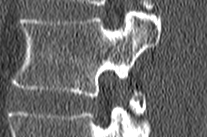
CT close-up of L2, sagittal slice.
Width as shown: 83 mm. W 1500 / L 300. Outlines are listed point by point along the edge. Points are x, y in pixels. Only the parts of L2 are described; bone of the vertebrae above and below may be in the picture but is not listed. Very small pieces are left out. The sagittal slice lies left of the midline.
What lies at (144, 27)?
The left superior articular process of L2.
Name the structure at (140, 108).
The left inferior articular process of L2.
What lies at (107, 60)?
The left pedicle of L2.
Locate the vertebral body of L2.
Outline 72,16 98,17 105,29 98,95 25,91 13,85 26,53 19,22.
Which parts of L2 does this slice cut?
The vertebral body, the left pedicle, the left superior articular process, the left lamina and pars region and the left inferior articular process.